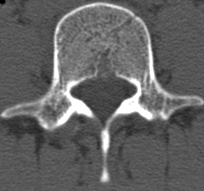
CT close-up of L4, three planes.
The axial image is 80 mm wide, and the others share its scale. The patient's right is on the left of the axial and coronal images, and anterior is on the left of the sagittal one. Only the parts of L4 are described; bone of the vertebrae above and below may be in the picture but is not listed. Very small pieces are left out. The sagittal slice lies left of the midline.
Image 1, axial, parts of L4: the vertebral body, both pedicles, both transverse processes, the right superior articular process, both laminae with the pars regions and the spinous process.
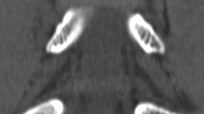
Image 2, coronal, parts of L4: the vertebral body and both pedicles.
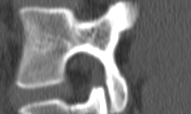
Image 3, sagittal, parts of L4: the vertebral body, the left pedicle, the left superior articular process, the left lamina and pars region and the left inferior articular process.
Widths on image 1: right pedicle about 9 mm, left pedicle about 9 mm. The interpedicular distance on image 1 is about 24 mm.